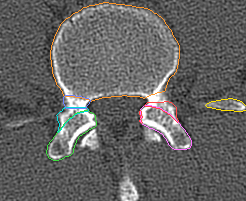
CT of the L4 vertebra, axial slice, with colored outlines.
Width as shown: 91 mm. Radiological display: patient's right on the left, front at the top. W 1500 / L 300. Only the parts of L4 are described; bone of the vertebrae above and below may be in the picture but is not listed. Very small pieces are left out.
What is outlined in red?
The left lamina and pars region of L4.
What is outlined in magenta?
The left superior articular process of L4.
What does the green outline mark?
The right superior articular process of L4.
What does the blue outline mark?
The right pedicle of L4.
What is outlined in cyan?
The right lamina and pars region of L4.
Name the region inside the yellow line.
The left transverse process of L4.
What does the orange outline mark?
The vertebral body of L4.